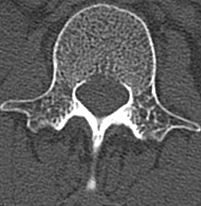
Lumbar spine CT, cropped around L2, three planes.
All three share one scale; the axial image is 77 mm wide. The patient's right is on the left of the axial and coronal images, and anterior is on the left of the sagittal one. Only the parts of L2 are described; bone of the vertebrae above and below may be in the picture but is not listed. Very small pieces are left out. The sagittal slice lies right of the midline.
Image 1, axial, parts of L2: the vertebral body, both pedicles, both transverse processes, the left superior articular process, both laminae with the pars regions and the spinous process.
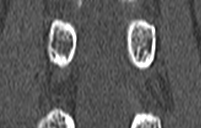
Image 2, coronal, parts of L2: the vertebral body and both pedicles.
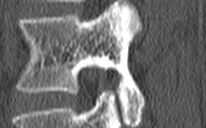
Image 3, sagittal, parts of L2: the vertebral body, the right pedicle, the right superior articular process, the right lamina and pars region and the right inferior articular process.
On image 1 the right pedicle is about 10 mm wide.